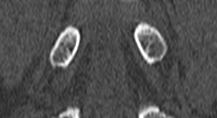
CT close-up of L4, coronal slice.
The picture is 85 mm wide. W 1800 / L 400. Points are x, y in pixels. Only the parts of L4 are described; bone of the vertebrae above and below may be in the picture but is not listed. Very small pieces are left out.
The slice cuts L4 through both pedicles.
The right pedicle of L4 is at (64, 49).
Left pedicle of L4: (152, 46).